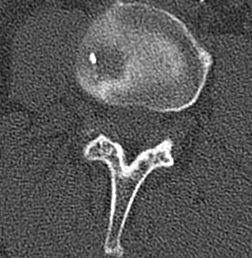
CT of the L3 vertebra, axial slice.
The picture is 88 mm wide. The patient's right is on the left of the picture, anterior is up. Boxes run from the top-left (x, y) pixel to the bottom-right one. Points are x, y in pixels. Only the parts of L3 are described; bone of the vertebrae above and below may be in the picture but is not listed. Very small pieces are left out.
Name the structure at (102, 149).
The right lamina of L3.
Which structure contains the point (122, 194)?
The spinous process of L3.
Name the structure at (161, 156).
The left lamina of L3.
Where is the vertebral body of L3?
Box (69, 0) to (214, 114).